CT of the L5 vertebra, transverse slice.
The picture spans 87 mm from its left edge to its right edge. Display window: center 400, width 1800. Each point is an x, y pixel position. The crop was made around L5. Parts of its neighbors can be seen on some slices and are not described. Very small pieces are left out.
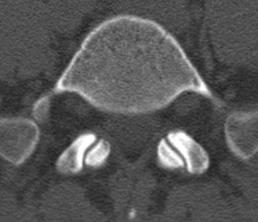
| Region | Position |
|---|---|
| vertebral body of L5 | (126, 64) |
| right pedicle of L5 | (58, 88) |
| left pedicle of L5 | (203, 89) |
| right inferior articular process of L5 | (96, 157) |
| left inferior articular process of L5 | (167, 156) |
Parts of L5 on this slice: the vertebral body, both pedicles and both inferior articular processes.